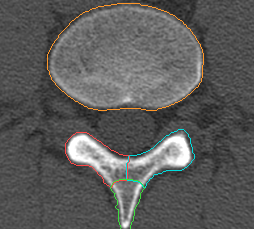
Lumbar spine CT, cropped around L4, transverse slice, with outlines drawn in.
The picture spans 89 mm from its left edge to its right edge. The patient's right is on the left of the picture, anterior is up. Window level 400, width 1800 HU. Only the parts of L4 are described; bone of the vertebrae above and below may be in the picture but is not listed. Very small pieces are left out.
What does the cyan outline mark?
The left lamina of L4.
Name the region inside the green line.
The spinous process of L4.
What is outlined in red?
The right lamina of L4.
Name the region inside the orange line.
The vertebral body of L4.